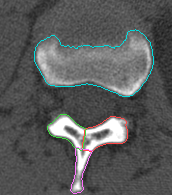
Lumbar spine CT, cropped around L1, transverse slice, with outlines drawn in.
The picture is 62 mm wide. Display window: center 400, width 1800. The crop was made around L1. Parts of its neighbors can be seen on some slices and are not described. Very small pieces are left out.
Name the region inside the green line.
The right lamina of L1.
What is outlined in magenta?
The spinous process of L1.
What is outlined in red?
The left lamina of L1.
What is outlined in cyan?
The vertebral body of L1.